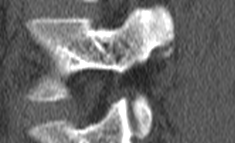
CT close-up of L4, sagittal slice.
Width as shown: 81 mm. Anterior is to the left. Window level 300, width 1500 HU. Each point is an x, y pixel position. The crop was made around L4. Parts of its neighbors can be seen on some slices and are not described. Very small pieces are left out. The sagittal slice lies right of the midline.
Findings: Parts of L4 on this slice: the vertebral body, the right pedicle, the right superior articular process, the right lamina and pars region and the right inferior articular process.
Position of the vertebral body of L4: (65, 39).
Position of the right pedicle of L4: (102, 55).
The right superior articular process of L4 is at (145, 29).
The right lamina and pars region of L4 is at (126, 60).
Right inferior articular process of L4: (142, 110).